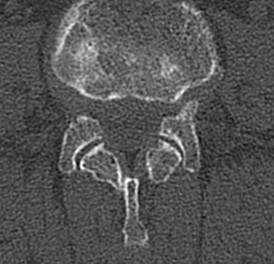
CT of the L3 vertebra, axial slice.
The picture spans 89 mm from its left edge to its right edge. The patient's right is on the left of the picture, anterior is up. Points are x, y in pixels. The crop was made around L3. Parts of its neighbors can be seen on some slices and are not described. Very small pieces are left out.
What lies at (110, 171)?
The right lamina of L3.
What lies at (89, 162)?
The right inferior articular process of L3.
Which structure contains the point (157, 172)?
The left lamina of L3.
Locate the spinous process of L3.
(135, 234).
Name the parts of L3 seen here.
Both laminae, both inferior articular processes and the spinous process.